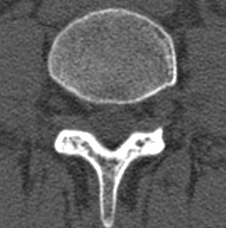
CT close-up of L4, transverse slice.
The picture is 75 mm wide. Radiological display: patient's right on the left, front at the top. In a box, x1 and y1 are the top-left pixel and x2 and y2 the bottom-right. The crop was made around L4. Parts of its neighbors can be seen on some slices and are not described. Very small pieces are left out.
Of L4, the slice shows the vertebral body, both laminae and the spinous process.
Vertebral body of L4: box x1=48 y1=8 x2=177 y2=104.
Position of the right lamina of L4: box x1=53 y1=128 x2=112 y2=175.
The left lamina of L4 is at box x1=109 y1=126 x2=167 y2=174.
The spinous process of L4 is at box x1=97 y1=173 x2=124 y2=227.